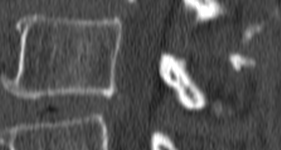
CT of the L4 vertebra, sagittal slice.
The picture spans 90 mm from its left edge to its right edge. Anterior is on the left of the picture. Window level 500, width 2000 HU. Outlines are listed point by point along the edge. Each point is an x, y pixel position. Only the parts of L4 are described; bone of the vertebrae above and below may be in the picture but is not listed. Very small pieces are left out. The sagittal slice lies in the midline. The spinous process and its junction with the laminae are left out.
The vertebral body of L4 is at outline 28,14 70,21 122,18 118,96 17,99 7,93 1,78 16,73 19,37 15,24.
- Of L4, the slice shows the vertebral body.
- Body height: about 26 mm anterior, 24 mm central, 26 mm posterior.